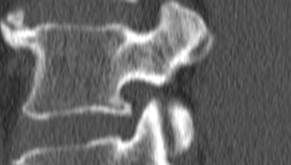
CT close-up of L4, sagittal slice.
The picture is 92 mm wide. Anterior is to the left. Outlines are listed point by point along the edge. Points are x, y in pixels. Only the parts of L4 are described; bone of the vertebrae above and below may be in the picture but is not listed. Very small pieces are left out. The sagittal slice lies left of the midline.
Findings: Parts of L4 on this slice: the vertebral body, the left pedicle, the left superior articular process, the left lamina and pars region and the left inferior articular process.
The vertebral body of L4 is at outline 10,15 23,15 31,26 40,21 128,25 133,31 123,55 122,94 133,106 129,116 78,113 27,119 20,109 31,87 34,56 4,39 0,23.
The left pedicle of L4 is at outline 132,29 153,32 151,85 143,82 131,82 127,85 124,82 122,54.
Left superior articular process of L4: outline 167,0 194,7 211,28 214,47 201,62 168,55 150,31.
Left lamina and pars region of L4: outline 152,32 168,55 191,64 179,68 172,83 159,86 152,84.
The left inferior articular process of L4 is at outline 168,106 189,109 195,119 194,141 186,153 177,156 172,153 173,135 166,111.